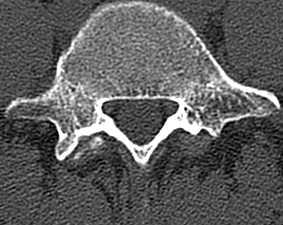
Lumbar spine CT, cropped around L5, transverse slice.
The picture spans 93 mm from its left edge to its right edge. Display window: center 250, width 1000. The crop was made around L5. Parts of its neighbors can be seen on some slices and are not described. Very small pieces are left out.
The slice cuts L5 through the vertebral body, both pedicles, both transverse processes, both laminae with the pars regions and the spinous process.